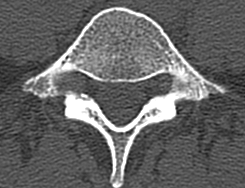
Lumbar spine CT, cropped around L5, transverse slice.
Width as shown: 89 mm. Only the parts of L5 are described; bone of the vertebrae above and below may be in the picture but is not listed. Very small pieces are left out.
Findings: The slice cuts L5 through the vertebral body, both pedicles, both transverse processes, both laminae with the pars regions and the spinous process.